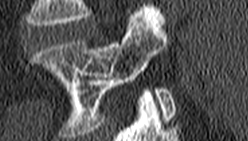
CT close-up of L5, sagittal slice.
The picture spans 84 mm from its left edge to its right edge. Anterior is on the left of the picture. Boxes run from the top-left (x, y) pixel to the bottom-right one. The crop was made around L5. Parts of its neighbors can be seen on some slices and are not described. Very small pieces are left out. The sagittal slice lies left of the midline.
Vertebral body of L5: box (29, 41) to (105, 140).
Position of the left pedicle of L5: box (88, 39) to (129, 99).
The left superior articular process of L5 is at box (122, 4) to (168, 54).
Position of the left lamina and pars region of L5: box (128, 40) to (162, 85).
Left inferior articular process of L5: box (154, 89) to (177, 123).
Of L5, the slice shows the vertebral body, the left pedicle, the left superior articular process, the left lamina and pars region and the left inferior articular process.